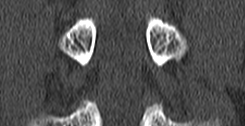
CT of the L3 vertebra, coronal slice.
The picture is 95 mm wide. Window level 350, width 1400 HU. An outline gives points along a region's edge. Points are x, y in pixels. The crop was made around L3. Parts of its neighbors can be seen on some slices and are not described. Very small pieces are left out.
The slice cuts L3 through both pedicles. On this slice the right pedicle is about 14 mm wide and the left pedicle about 14 mm.
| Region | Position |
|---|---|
| right pedicle of L3 | outline 81,18 90,18 97,26 95,53 87,67 69,59 58,47 65,31 |
| left pedicle of L3 | outline 153,19 174,24 179,29 186,52 180,61 172,61 162,69 152,62 144,31 |